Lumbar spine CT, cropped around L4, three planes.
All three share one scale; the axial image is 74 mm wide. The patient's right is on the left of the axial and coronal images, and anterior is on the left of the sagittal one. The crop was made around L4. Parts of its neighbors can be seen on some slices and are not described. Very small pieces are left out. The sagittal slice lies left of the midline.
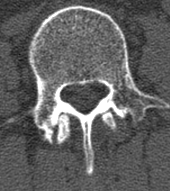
Image 1, axial, parts of L4: the vertebral body, both pedicles, the left transverse process, the right superior articular process, both laminae with the pars regions and the spinous process.
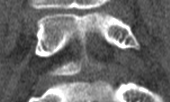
Image 2, coronal, parts of L4: the vertebral body and both pedicles.
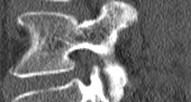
Image 3, sagittal, parts of L4: the vertebral body, the left pedicle, the left superior articular process, the left lamina and pars region and the left inferior articular process.
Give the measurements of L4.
On image 1 the right pedicle is about 10 mm wide and the left pedicle about 12 mm. The interpedicular distance on image 1 is about 20 mm.